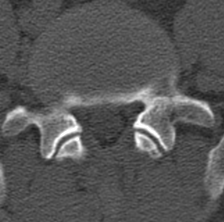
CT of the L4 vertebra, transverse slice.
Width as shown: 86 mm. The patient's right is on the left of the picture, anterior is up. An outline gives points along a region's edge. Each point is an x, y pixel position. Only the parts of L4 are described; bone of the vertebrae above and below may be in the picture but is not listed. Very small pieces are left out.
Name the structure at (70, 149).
The right inferior articular process of L4.
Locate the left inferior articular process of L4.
Outline 136,130 151,137 164,156 154,161 146,153 139,152 133,145.
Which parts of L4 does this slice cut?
The right lamina and both inferior articular processes.